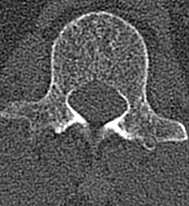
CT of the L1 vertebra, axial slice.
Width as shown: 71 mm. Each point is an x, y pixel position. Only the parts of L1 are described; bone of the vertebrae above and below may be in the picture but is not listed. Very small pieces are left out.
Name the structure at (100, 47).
The vertebral body of L1.
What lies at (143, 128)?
The left lamina and pars region of L1.
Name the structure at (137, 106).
The left pedicle of L1.
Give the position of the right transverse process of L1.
(15, 110).
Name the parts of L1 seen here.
The vertebral body, both pedicles, both transverse processes and both laminae with the pars regions.
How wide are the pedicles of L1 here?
On this slice the right pedicle is about 9 mm wide and the left pedicle about 9 mm.